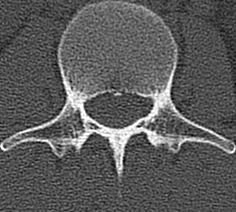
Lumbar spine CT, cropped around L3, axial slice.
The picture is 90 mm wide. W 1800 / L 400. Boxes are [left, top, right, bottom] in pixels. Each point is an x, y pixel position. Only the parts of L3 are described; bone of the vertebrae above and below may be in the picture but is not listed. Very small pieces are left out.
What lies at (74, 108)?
The right pedicle of L3.
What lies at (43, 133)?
The right transverse process of L3.
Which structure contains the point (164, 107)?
The left pedicle of L3.
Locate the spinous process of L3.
Box [110, 145, 126, 182].